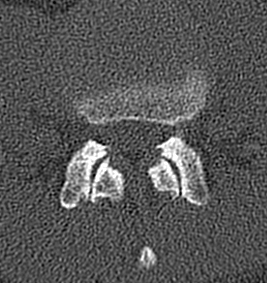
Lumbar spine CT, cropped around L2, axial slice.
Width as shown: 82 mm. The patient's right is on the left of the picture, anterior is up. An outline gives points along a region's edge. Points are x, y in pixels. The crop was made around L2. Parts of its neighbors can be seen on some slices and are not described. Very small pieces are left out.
Of L2, the slice shows both laminae, both inferior articular processes and the spinous process.
{"right lamina of L2": "outline (112, 167) (118, 168) (126, 179) (125, 195) (121, 202) (103, 198)", "left lamina of L2": "outline (151, 166) (155, 166) (156, 172) (165, 192) (162, 194) (153, 189) (150, 179) (147, 175) (147, 170)", "right inferior articular process of L2": "outline (104, 159) (110, 160) (112, 171) (103, 198) (92, 203) (88, 200) (92, 180) (97, 166)", "left inferior articular process of L2": "outline (159, 159) (166, 159) (173, 167) (185, 193) (184, 197) (171, 198) (163, 190) (155, 169)", "spinous process of L2": "outline (147, 244) (154, 251) (156, 262) (148, 268) (140, 267) (140, 253)"}